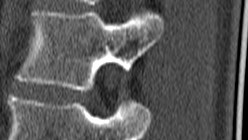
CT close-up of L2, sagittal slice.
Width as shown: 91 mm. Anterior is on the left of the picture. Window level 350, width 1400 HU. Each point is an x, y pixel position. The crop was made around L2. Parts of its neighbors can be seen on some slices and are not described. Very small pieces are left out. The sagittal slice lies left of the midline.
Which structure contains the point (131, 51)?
The left lamina and pars region of L2.
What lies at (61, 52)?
The vertebral body of L2.
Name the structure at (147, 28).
The left superior articular process of L2.
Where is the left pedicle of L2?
(108, 49).
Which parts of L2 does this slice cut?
The vertebral body, the left pedicle, the left superior articular process and the left lamina and pars region.